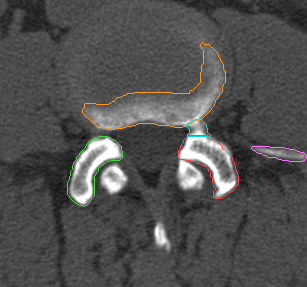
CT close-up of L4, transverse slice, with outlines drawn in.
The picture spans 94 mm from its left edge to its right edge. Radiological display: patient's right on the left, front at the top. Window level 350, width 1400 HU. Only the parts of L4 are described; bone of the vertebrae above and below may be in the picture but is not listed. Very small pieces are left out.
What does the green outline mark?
The right superior articular process of L4.
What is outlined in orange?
The vertebral body of L4.
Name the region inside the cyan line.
The left pedicle of L4.
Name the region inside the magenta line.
The left transverse process of L4.
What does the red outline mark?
The left superior articular process of L4.